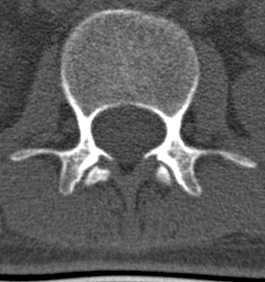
CT of the L2 vertebra, transverse slice.
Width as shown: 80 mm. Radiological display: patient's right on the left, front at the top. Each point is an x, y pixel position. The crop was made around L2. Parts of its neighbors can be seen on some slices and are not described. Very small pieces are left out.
Findings: Parts of L2 on this slice: the vertebral body, both pedicles, both transverse processes, both superior articular processes and both laminae with the pars regions.
Position of the vertebral body of L2: (114, 57).
The right pedicle of L2 is at (84, 122).
The left pedicle of L2 is at (173, 123).
The right transverse process of L2 is at (23, 154).
The left transverse process of L2 is at (240, 160).
The right superior articular process of L2 is at (86, 156).
Left superior articular process of L2: (175, 156).
Right lamina and pars region of L2: (64, 155).
The left lamina and pars region of L2 appears in 2 pieces: (157, 152); (194, 154).